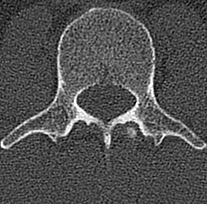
CT close-up of L2, three planes.
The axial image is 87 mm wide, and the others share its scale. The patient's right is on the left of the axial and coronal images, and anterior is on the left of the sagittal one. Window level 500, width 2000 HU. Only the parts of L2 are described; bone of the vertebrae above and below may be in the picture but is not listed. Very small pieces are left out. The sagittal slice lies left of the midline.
Image 1, axial, parts of L2: the vertebral body, both pedicles, both transverse processes, both laminae with the pars regions and the spinous process.
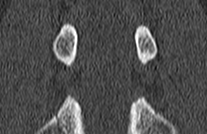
Image 2, coronal, parts of L2: both pedicles.
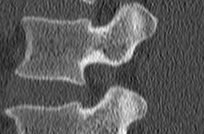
Image 3, sagittal, parts of L2: the vertebral body, the left pedicle, the left superior articular process and the left lamina and pars region.
Widths on image 1: right pedicle about 10 mm, left pedicle about 9 mm. The interpedicular distance on image 1 is about 23 mm.